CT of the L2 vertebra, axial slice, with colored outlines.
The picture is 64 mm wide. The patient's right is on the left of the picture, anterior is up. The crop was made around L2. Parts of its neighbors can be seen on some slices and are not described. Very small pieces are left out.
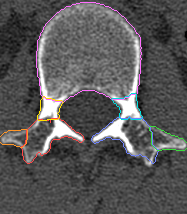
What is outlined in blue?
The left lamina and pars region of L2.
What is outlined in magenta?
The vertebral body of L2.
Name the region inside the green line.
The left transverse process of L2.
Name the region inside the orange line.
The right transverse process of L2.
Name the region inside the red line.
The right lamina and pars region of L2.
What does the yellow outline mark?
The right pedicle of L2.
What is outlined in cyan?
The left pedicle of L2.